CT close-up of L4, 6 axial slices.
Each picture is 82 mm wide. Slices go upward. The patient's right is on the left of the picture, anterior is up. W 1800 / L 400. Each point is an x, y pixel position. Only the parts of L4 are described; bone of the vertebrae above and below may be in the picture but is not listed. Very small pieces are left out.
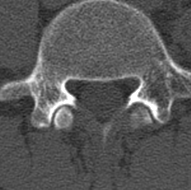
Image 1, axial, parts of L4: right inferior articular process of L4 at (63, 119); left inferior articular process of L4 at (140, 116).
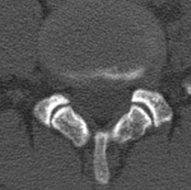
Image 2, axial, parts of L4: right lamina of L4 at (76, 130); left lamina of L4 at (124, 130); right inferior articular process of L4 at (59, 118); left inferior articular process of L4 at (141, 118); spinous process of L4 at (101, 171).
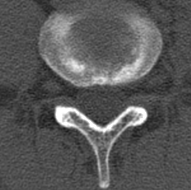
Image 3, axial, parts of L4: vertebral body of L4 at (60, 46); right lamina of L4 at (68, 116); left lamina of L4 at (132, 116); spinous process of L4 at (102, 148).
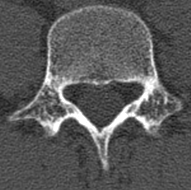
Image 4, axial, parts of L4: vertebral body of L4 at (98, 45); right pedicle of L4 at (52, 91); left pedicle of L4 at (153, 91); right transverse process of L4 at (27, 112); left transverse process of L4 at (174, 105); left superior articular process of L4 at (152, 131); right lamina and pars region of L4 at (51, 116); left lamina and pars region of L4 at (147, 115); spinous process of L4 at (101, 144).
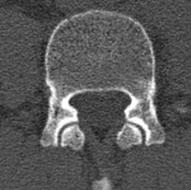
Image 5, axial, parts of L4: vertebral body of L4 at (94, 51); right pedicle of L4 at (55, 96); left pedicle of L4 at (144, 95); left transverse process of L4 at (182, 109); right superior articular process of L4 at (49, 138); left superior articular process of L4 at (154, 132); right lamina and pars region of L4 at (52, 108); left lamina and pars region of L4 at (153, 109).
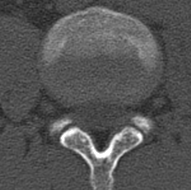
Image 6, axial, parts of L4: vertebral body of L4 at (83, 34); right superior articular process of L4 at (56, 126); left superior articular process of L4 at (146, 124).
Summary: Widths on image 5: right pedicle about 10 mm, left pedicle about 11 mm. The interpedicular distance on image 5 is about 25 mm. The bony canal measures about 17 mm from front to back in the midline. The vertebral body measures about 48 mm across at its waist and 34 mm from front to back.